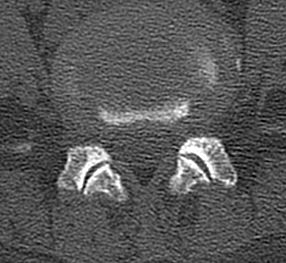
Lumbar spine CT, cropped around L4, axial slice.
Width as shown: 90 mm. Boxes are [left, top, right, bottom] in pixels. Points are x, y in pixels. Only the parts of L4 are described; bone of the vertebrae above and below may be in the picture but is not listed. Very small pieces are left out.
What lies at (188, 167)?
The left inferior articular process of L4.
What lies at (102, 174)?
The right inferior articular process of L4.
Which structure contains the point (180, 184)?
The left lamina of L4.
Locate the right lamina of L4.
Box [95, 170, 127, 203].
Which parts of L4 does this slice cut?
Both laminae and both inferior articular processes.